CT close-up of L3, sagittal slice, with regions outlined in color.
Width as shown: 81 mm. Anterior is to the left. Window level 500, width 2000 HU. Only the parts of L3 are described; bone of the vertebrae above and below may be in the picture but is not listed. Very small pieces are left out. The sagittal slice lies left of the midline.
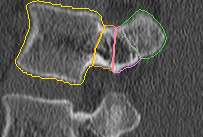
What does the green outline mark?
The left superior articular process of L3.
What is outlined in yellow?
The vertebral body of L3.
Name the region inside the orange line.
The left pedicle of L3.
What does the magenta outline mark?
The left lamina and pars region of L3.